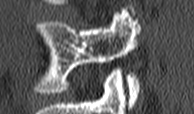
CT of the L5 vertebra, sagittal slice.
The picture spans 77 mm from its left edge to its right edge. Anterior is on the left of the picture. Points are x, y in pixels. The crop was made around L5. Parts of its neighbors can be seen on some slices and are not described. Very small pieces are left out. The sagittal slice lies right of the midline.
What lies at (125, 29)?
The right superior articular process of L5.
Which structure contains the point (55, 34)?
The vertebral body of L5.
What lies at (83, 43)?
The right pedicle of L5.
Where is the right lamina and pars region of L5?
(107, 50).
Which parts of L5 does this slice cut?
The vertebral body, the right pedicle, the right superior articular process, the right lamina and pars region and the right inferior articular process.